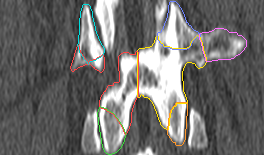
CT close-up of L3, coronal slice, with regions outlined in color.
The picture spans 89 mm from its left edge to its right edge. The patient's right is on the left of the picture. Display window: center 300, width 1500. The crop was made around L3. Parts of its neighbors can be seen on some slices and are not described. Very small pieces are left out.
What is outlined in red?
The right lamina and pars region of L3.
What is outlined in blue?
The left superior articular process of L3.
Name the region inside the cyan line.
The right superior articular process of L3.
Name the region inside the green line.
The right inferior articular process of L3.
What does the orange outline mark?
The left inferior articular process of L3.
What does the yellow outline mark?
The left lamina and pars region of L3.
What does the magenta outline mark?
The left transverse process of L3.